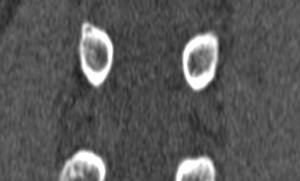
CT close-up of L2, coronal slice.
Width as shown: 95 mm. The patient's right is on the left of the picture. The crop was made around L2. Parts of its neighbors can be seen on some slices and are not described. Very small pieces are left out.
Parts of L2 on this slice: both pedicles. On this slice the right pedicle is about 12 mm wide and the left pedicle about 12 mm. The interpedicular distance on this slice is about 22 mm.